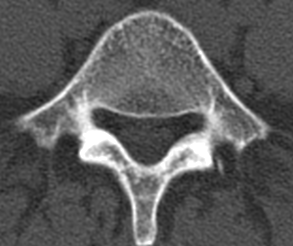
CT close-up of L5, transverse slice.
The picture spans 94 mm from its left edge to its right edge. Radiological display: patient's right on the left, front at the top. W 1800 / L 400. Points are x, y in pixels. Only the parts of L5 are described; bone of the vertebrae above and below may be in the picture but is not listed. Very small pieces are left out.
Position of the vertebral body of L5: (148, 65).
Right pedicle of L5: (58, 109).
Left pedicle of L5: (235, 110).
The right transverse process of L5 is at (35, 119).
The left transverse process of L5 is at (256, 129).
The right lamina and pars region of L5 is at (96, 146).
Position of the left lamina and pars region of L5: (192, 153).
Position of the spinous process of L5: (145, 201).
The slice cuts L5 through the vertebral body, both pedicles, both transverse processes, both laminae with the pars regions and the spinous process.